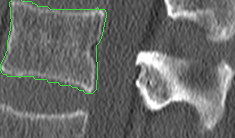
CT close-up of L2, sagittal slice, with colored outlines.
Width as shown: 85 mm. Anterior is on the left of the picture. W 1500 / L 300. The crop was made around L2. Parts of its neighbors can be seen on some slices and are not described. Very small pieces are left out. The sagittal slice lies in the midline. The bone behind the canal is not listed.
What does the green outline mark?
The vertebral body of L2.